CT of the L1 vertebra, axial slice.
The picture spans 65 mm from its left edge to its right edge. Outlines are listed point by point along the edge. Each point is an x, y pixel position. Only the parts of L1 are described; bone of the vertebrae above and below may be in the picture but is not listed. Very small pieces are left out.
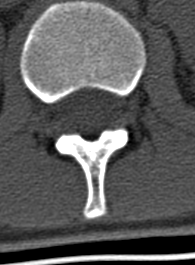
- Of L1, the slice shows the vertebral body, both laminae and the spinous process.
The vertebral body of L1 is at outline (77, 0) (104, 2) (131, 18) (147, 44) (147, 71) (128, 97) (84, 91) (43, 104) (21, 82) (19, 49) (45, 7).
Position of the right lamina of L1: outline (71, 133) (78, 133) (87, 140) (93, 141) (94, 168) (82, 168) (73, 158) (57, 153) (54, 147) (57, 138).
The left lamina of L1 is at outline (122, 128) (128, 132) (127, 146) (112, 156) (107, 167) (94, 168) (93, 141) (104, 130).
Position of the spinous process of L1: outline (83, 167) (106, 167) (107, 212) (102, 217) (85, 218) (87, 184).